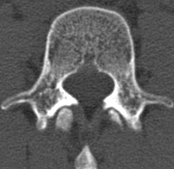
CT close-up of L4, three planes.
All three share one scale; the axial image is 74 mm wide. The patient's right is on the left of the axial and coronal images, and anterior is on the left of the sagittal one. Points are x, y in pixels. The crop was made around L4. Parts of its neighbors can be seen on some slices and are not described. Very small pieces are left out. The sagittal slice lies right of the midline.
Image 1, axial, parts of L4: vertebral body of L4 at (87, 38); right pedicle of L4 at (49, 80); left pedicle of L4 at (125, 81); right transverse process of L4 at (27, 96); left transverse process of L4 at (146, 98); right superior articular process of L4 at (47, 112); left superior articular process of L4 at (130, 114); right lamina and pars region of L4 at (60, 97); left lamina and pars region of L4 at (115, 99).
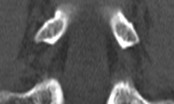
Image 2, coronal, parts of L4: vertebral body of L4 at (68, 11); right pedicle of L4 at (53, 29); left pedicle of L4 at (124, 33).
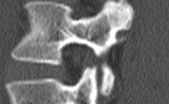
Image 3, sagittal, parts of L4: vertebral body of L4 at (49, 21); right pedicle of L4 at (79, 32); right superior articular process of L4 at (116, 16); right lamina and pars region of L4 at (100, 43); right inferior articular process of L4 at (108, 77).
Widths on image 1: right pedicle about 11 mm, left pedicle about 11 mm. The interpedicular distance on image 1 is about 21 mm.